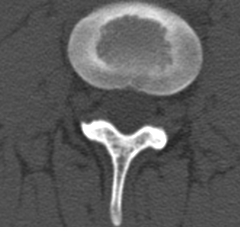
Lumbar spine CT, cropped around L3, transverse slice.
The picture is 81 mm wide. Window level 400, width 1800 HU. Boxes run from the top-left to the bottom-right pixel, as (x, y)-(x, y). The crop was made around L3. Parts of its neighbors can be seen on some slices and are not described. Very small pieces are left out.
The vertebral body of L3 is at box (67, 0)-(204, 97).
The right lamina of L3 is at box (80, 118)-(125, 161).
The left lamina of L3 is at box (122, 124)-(169, 160).
Spinous process of L3: box (109, 159)-(132, 226).
Parts of L3 on this slice: the vertebral body, both laminae and the spinous process.